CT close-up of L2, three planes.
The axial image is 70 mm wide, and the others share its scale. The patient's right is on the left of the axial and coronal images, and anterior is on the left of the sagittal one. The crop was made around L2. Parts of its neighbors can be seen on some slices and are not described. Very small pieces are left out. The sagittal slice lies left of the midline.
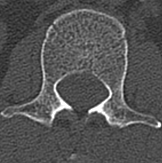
Image 1, axial, parts of L2: the vertebral body, both pedicles, both transverse processes, both superior articular processes and both laminae with the pars regions.
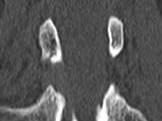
Image 2, coronal, parts of L2: both pedicles and the right lamina and pars region.
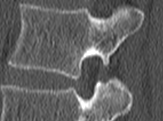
Image 3, sagittal, parts of L2: the vertebral body, the left pedicle, the left superior articular process and the left lamina and pars region.
Widths on image 1: right pedicle about 7 mm, left pedicle about 7 mm. The interpedicular distance on image 1 is about 22 mm.